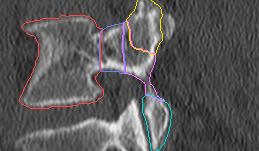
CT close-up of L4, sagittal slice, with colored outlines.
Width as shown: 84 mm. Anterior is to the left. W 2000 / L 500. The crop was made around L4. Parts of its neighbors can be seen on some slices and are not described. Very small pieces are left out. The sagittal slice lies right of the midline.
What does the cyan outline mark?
The right inferior articular process of L4.
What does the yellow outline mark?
The right superior articular process of L4.
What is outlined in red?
The vertebral body of L4.
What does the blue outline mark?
The right pedicle of L4.
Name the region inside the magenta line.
The right lamina and pars region of L4.